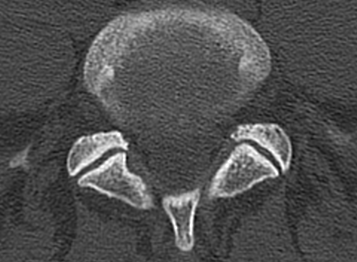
CT of the L5 vertebra, axial slice.
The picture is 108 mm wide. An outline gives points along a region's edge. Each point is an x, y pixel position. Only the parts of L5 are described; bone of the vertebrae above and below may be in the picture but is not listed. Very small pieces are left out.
Vertebral body of L5: outline 168,1 219,3 241,12 269,44 272,65 268,76 255,91 238,99 241,88 234,61 223,62 202,37 163,31 144,37 137,53 114,77 110,86 123,110 108,111 83,83 81,62 87,47 102,26 121,10 144,9.
The right lamina of L5 is at outline 128,166 133,172 138,172 144,177 149,193 156,199 183,192 183,211 129,208 129,205 119,202 119,199 109,198 92,188 116,177.
The left lamina of L5 appears in 2 pieces: outline 192,187 199,189 201,197 209,198 202,202 205,205 198,211 183,211 183,192; outline 234,153 246,166 267,180 232,199 211,199 209,182 218,167.
The right inferior articular process of L5 is at outline 124,150 128,166 117,177 99,187 78,186 77,178 83,172 98,165 111,153.
The left inferior articular process of L5 is at outline 242,142 252,144 279,169 279,180 262,177 236,158 233,153 236,144.
Spinous process of L5: outline 162,211 198,211 194,219 196,223 194,250 183,251 174,245 172,228.
- Parts of L5 on this slice: the vertebral body, both laminae, both inferior articular processes and the spinous process.